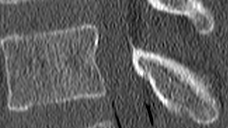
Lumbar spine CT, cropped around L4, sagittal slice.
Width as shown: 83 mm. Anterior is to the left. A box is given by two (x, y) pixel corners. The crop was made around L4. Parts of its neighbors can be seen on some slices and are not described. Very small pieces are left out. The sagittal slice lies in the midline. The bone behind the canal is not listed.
- Of L4, the slice shows the vertebral body.
- The body is about 29 mm high at the front, 27 mm centrally and 29 mm at the back.
The vertebral body of L4 is at box (0, 21)-(107, 112).